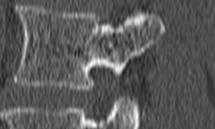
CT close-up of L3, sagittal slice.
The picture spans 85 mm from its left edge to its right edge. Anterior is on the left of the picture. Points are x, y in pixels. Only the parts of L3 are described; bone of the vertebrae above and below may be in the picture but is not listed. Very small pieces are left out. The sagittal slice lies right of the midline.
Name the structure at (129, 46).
The right lamina and pars region of L3.
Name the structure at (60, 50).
The vertebral body of L3.
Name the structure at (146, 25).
The right superior articular process of L3.
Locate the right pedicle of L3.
(107, 50).